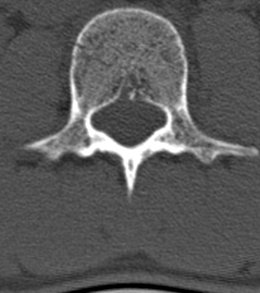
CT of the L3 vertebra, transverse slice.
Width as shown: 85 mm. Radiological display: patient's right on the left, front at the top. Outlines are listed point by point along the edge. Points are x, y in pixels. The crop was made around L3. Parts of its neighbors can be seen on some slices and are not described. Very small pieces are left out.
The slice cuts L3 through the vertebral body, both pedicles, both transverse processes, both laminae with the pars regions and the spinous process. The interpedicular distance on this slice is about 23 mm.
The vertebral body of L3 is at outline (127, 5) (161, 12) (178, 28) (190, 57) (188, 100) (167, 109) (140, 103) (99, 109) (69, 100) (75, 34) (96, 12).
Position of the right pedicle of L3: outline (71, 99) (102, 108) (93, 118) (95, 129) (63, 129).
Position of the left pedicle of L3: outline (184, 100) (189, 102) (190, 111) (197, 127) (195, 129) (162, 129) (165, 116) (160, 108) (172, 106).
Position of the right transverse process of L3: outline (50, 135) (52, 136) (47, 153) (39, 153) (25, 148) (25, 145) (32, 141).
The left transverse process of L3 is at outline (206, 135) (256, 147) (259, 155) (256, 157) (223, 155) (211, 162).
The right lamina and pars region of L3 is at outline (62, 128) (107, 131) (119, 142) (130, 145) (132, 169) (122, 169) (117, 157) (105, 153) (97, 153) (89, 159) (69, 154) (49, 161) (46, 154) (51, 137).
Left lamina and pars region of L3: outline (161, 127) (163, 129) (198, 127) (204, 131) (211, 163) (203, 165) (188, 153) (178, 156) (160, 153) (146, 160) (139, 169) (132, 169) (130, 145) (141, 142).
Spinous process of L3: outline (121, 169) (139, 168) (136, 187) (129, 202).